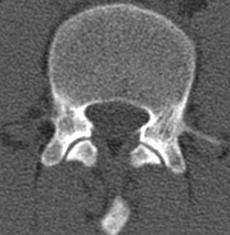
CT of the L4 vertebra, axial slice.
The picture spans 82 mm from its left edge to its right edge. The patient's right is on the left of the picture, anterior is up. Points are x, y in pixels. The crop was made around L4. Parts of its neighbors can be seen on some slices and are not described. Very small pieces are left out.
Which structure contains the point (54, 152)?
The right superior articular process of L4.
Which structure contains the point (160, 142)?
The left superior articular process of L4.
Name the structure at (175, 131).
The left lamina and pars region of L4.
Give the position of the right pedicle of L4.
(62, 108).
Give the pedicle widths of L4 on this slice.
On this slice the right pedicle is about 12 mm wide and the left pedicle about 14 mm.